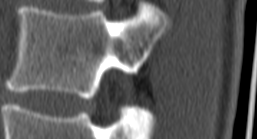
CT of the L1 vertebra, sagittal slice.
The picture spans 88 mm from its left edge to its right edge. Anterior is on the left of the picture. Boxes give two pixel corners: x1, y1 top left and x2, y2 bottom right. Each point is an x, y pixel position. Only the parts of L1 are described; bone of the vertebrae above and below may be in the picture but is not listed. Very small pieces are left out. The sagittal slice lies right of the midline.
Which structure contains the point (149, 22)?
The right superior articular process of L1.
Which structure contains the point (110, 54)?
The right pedicle of L1.
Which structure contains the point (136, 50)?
The right lamina and pars region of L1.
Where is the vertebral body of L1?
Box x1=4 y1=6 x2=109 y2=100.
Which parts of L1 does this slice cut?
The vertebral body, the right pedicle, the right superior articular process and the right lamina and pars region.